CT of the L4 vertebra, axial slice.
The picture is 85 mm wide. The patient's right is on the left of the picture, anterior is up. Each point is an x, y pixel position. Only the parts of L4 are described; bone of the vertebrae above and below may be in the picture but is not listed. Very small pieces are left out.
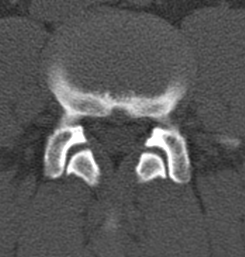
- Of L4, the slice shows both laminae and both inferior articular processes.
Position of the right lamina of L4: (93, 180).
The left lamina of L4 is at (140, 179).
Right inferior articular process of L4: (81, 164).
The left inferior articular process of L4 is at (152, 165).